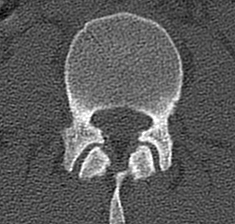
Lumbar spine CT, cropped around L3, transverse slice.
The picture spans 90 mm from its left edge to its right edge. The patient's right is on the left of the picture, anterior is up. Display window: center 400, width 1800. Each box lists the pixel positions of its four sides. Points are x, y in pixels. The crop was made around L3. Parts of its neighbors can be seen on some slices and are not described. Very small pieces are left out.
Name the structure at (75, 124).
The right lamina and pars region of L3.
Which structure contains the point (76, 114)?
The right pedicle of L3.
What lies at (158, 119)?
The left pedicle of L3.
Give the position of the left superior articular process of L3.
Box left=138, top=126, right=173, bottom=172.